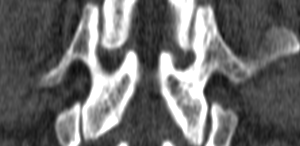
CT close-up of L4, coronal slice.
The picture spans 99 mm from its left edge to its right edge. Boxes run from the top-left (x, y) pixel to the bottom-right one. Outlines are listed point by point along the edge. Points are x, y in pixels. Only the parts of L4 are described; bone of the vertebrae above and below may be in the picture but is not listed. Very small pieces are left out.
Left transverse process of L4: box (234, 26) to (299, 79).
Position of the right superior articular process of L4: box (73, 1) to (100, 55).
Left superior articular process of L4: box (190, 3) to (222, 54).
The right lamina and pars region of L4 is at outline 73,38 81,54 93,54 98,51 107,69 114,69 129,48 139,54 145,75 119,127 111,127 105,110 97,102 85,99 89,89 89,74 79,61 69,69 61,84 43,87 39,83 40,73 59,59.
Left lamina and pars region of L4: box (154, 38) to (245, 127).
The right inferior articular process of L4 is at box (79, 99) to (111, 142).
Left inferior articular process of L4: box (179, 102) to (209, 145).
- The slice cuts L4 through the left transverse process, both superior articular processes, both laminae with the pars regions and both inferior articular processes.